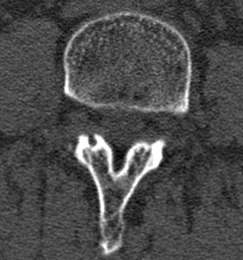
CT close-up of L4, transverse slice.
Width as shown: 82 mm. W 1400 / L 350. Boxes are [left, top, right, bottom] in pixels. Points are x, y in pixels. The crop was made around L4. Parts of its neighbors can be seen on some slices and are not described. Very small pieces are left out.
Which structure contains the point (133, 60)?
The vertebral body of L4.
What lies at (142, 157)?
The left lamina and pars region of L4.
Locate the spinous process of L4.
Box [95, 180, 136, 256].
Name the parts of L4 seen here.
The vertebral body, the left pedicle, the right lamina, the left lamina and pars region and the spinous process.